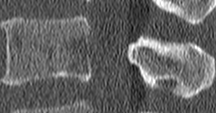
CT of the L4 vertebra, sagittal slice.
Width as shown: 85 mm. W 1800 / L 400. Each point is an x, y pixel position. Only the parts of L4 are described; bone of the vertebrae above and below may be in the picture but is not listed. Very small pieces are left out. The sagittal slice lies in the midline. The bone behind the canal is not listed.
Findings: The slice cuts L4 through the vertebral body. Body height: about 27 mm anterior, 24 mm central, 27 mm posterior.
The vertebral body of L4 is at (36, 48).